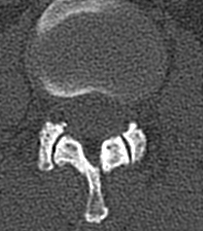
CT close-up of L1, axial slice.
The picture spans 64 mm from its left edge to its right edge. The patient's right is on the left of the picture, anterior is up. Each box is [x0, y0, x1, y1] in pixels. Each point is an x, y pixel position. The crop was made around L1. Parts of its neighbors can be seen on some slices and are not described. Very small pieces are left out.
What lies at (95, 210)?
The spinous process of L1.
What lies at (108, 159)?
The left lamina of L1.
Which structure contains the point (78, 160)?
The right lamina of L1.
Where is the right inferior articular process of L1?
Box [53, 135, 75, 168].
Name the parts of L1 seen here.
Both laminae, both inferior articular processes and the spinous process.